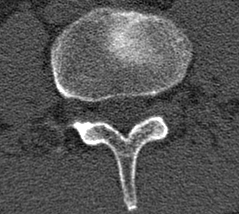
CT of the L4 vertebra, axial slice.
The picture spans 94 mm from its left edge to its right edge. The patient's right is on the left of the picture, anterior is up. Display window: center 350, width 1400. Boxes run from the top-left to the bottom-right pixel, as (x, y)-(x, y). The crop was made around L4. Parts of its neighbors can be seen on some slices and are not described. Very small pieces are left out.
The slice cuts L4 through the vertebral body, both laminae and the spinous process.
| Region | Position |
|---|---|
| vertebral body of L4 | box (49, 6)-(192, 102) |
| right lamina of L4 | box (67, 121)-(126, 159) |
| left lamina of L4 | box (124, 115)-(169, 156) |
| spinous process of L4 | box (115, 155)-(138, 212) |